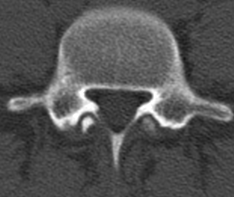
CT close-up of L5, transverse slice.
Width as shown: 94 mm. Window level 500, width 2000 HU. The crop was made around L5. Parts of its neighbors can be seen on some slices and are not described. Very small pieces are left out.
Parts of L5 on this slice: the vertebral body, both pedicles, both transverse processes, both superior articular processes, both laminae with the pars regions and the spinous process.